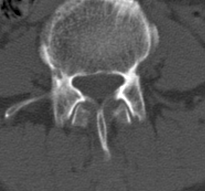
CT close-up of L3, 5 transverse slices.
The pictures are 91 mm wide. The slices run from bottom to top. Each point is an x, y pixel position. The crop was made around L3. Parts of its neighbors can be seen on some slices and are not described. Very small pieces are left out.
Image 1, axial, parts of L3: right inferior articular process of L3 at (79, 118); left inferior articular process of L3 at (121, 112).
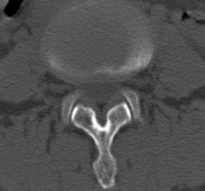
Image 2, axial, parts of L3: vertebral body of L3 at (142, 54); right lamina of L3 at (85, 119); left lamina of L3 at (117, 116); right inferior articular process of L3 at (75, 109); spinous process of L3 at (104, 167).
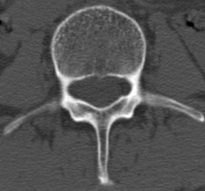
Image 3, axial, parts of L3: vertebral body of L3 at (100, 41); right pedicle of L3 at (64, 85); left pedicle of L3 at (136, 88); right transverse process of L3 at (9, 128); left transverse process of L3 at (162, 101); right lamina and pars region of L3 at (79, 110); left lamina and pars region of L3 at (124, 107); spinous process of L3 at (102, 133).
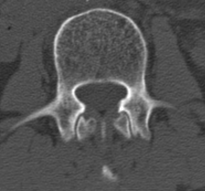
Image 4, axial, parts of L3: vertebral body of L3 at (100, 45); right pedicle of L3 at (66, 91); left pedicle of L3 at (137, 89); right transverse process of L3 at (44, 111); left transverse process of L3 at (157, 104); right superior articular process of L3 at (66, 129); left superior articular process of L3 at (139, 123); right lamina and pars region of L3 at (58, 109); left lamina and pars region of L3 at (145, 104).
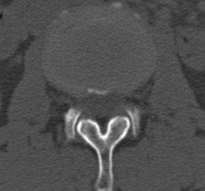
Image 5, axial, parts of L3: right superior articular process of L3 at (73, 114); left superior articular process of L3 at (134, 114).
- On image 4 the right pedicle is about 8 mm wide and the left pedicle about 10 mm.
- The interpedicular distance on image 4 is about 21 mm.
- Midline anteroposterior diameter of the bony canal: about 13 mm.
- The body is about 41 mm wide and 32 mm deep at mid-height.